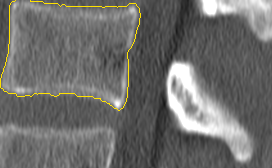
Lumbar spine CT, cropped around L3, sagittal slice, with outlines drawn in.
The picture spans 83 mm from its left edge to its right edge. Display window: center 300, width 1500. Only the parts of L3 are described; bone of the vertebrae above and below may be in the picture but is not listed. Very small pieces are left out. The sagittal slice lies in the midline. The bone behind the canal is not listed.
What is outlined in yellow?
The vertebral body of L3.